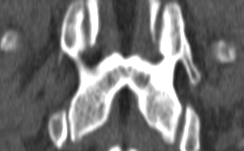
CT of the L4 vertebra, coronal slice.
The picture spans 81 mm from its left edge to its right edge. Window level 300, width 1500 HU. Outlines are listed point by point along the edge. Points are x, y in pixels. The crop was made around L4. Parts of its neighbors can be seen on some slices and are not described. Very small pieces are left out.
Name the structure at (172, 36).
The left superior articular process of L4.
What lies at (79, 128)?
The right inferior articular process of L4.
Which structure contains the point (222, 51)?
The left transverse process of L4.
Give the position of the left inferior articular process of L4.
Outline (173, 101) (181, 101) (183, 115) (175, 143) (165, 144) (156, 131) (157, 120) (161, 108).